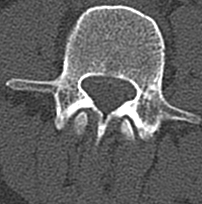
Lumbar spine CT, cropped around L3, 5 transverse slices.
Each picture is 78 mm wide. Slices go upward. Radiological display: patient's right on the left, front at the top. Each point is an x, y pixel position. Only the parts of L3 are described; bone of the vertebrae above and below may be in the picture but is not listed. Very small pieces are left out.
Image 1, axial, parts of L3: right inferior articular process of L3 at (81, 120); left inferior articular process of L3 at (127, 130).
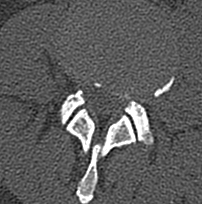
Image 2, axial, parts of L3: vertebral body of L3 at (166, 87); right lamina of L3 at (84, 132); left lamina of L3 at (114, 138); right inferior articular process of L3 at (79, 117); left inferior articular process of L3 at (126, 124); spinous process of L3 at (87, 184).
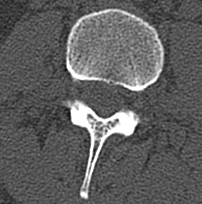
Image 3, axial, parts of L3: vertebral body of L3 at (114, 46); right lamina of L3 at (81, 115); left lamina of L3 at (124, 122); spinous process of L3 at (95, 150).
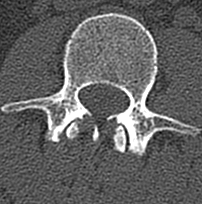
Image 4, axial, parts of L3: vertebral body of L3 at (114, 49); right pedicle of L3 at (70, 90); left pedicle of L3 at (139, 102); right transverse process of L3 at (13, 107); left transverse process of L3 at (165, 123); right superior articular process of L3 at (56, 125); left superior articular process of L3 at (136, 126); right lamina and pars region of L3 at (54, 105); left lamina and pars region of L3 at (150, 118).
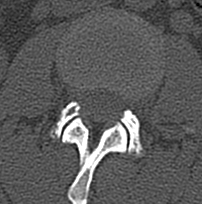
Image 5, axial, parts of L3: right superior articular process of L3 at (72, 109); left superior articular process of L3 at (128, 118).
Width of the right pedicle on image 4: about 7 mm. The bony canal measures about 13 mm from front to back in the midline. The body is about 36 mm wide and 28 mm deep at mid-height.